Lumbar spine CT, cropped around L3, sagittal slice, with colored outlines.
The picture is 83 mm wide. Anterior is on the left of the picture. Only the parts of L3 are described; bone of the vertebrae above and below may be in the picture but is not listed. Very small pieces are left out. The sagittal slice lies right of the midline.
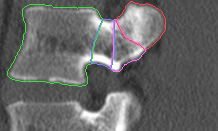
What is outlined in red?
The right superior articular process of L3.
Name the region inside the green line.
The vertebral body of L3.
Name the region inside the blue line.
The right pedicle of L3.
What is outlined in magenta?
The right lamina and pars region of L3.